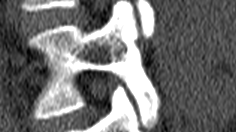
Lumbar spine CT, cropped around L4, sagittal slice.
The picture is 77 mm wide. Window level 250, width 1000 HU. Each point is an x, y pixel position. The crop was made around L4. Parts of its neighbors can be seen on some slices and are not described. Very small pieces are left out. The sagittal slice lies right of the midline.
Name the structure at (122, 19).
The right superior articular process of L4.
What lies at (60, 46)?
The vertebral body of L4.
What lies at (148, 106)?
The right inferior articular process of L4.
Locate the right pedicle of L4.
(95, 52).